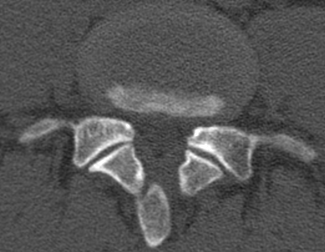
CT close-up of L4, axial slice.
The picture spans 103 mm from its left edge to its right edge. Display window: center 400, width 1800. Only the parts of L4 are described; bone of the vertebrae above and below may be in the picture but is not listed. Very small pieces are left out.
Of L4, the slice shows both laminae, both inferior articular processes and the spinous process.